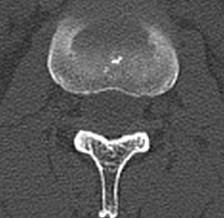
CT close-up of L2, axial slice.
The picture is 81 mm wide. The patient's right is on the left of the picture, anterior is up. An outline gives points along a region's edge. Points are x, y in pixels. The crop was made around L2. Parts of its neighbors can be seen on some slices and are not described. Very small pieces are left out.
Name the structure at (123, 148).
The left lamina of L2.
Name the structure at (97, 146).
The right lamina of L2.
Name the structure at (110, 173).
The spinous process of L2.
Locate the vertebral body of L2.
Outline 65,14 98,19 87,36 108,42 135,38 134,16 157,19 180,49 176,87 154,100 63,92 44,68 44,52.
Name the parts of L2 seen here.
The vertebral body, both laminae and the spinous process.